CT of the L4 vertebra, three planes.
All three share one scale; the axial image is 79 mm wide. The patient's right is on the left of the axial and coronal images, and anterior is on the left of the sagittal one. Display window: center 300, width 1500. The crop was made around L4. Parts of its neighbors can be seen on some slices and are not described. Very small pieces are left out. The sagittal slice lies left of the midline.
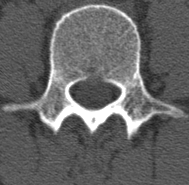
Image 1, axial, parts of L4: the vertebral body, both pedicles, both transverse processes, both superior articular processes and both laminae with the pars regions.
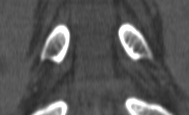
Image 2, coronal, parts of L4: both pedicles.
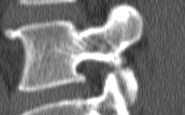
Image 3, sagittal, parts of L4: the vertebral body, the left pedicle, the left superior articular process, the left lamina and pars region and the left inferior articular process.
Widths on image 1: right pedicle about 10 mm, left pedicle about 11 mm. On image 1 the pedicles lie about 20 mm apart. Midline anteroposterior diameter of the bony canal: about 11 mm.